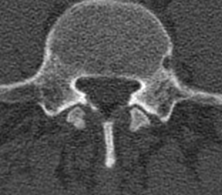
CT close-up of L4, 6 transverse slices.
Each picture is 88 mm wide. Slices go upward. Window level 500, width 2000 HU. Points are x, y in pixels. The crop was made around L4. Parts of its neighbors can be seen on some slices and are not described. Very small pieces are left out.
Image 1, axial, parts of L4: right inferior articular process of L4 at (75, 117); left inferior articular process of L4 at (139, 119).
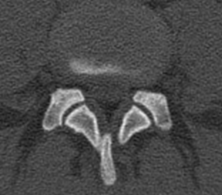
Image 2, axial, parts of L4: right lamina of L4 at (89, 128); left lamina of L4 at (129, 126); right inferior articular process of L4 at (73, 119); left inferior articular process of L4 at (144, 120); spinous process of L4 at (108, 173).
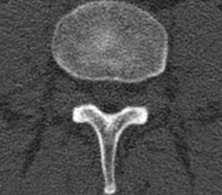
Image 3, axial, parts of L4: vertebral body of L4 at (102, 40); right lamina of L4 at (100, 121); left lamina of L4 at (131, 114); spinous process of L4 at (108, 148).
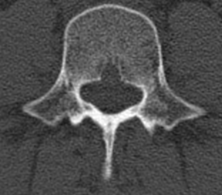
Image 4, axial, parts of L4: vertebral body of L4 at (106, 40); right pedicle of L4 at (64, 88); left pedicle of L4 at (158, 92); right transverse process of L4 at (33, 108); left transverse process of L4 at (185, 111); right lamina and pars region of L4 at (52, 112); left lamina and pars region of L4 at (151, 116); spinous process of L4 at (109, 139).
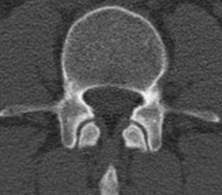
Image 5, axial, parts of L4: vertebral body of L4 at (108, 46); right pedicle of L4 at (72, 93); left pedicle of L4 at (152, 96); right transverse process of L4 at (13, 110); left transverse process of L4 at (209, 116); right superior articular process of L4 at (78, 113); left superior articular process of L4 at (143, 114); right lamina and pars region of L4 at (60, 108); left lamina and pars region of L4 at (162, 110).
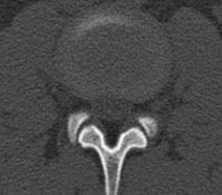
Image 6, axial, parts of L4: vertebral body of L4 at (92, 21); right superior articular process of L4 at (74, 122); left superior articular process of L4 at (150, 125).
Summary: Widths on image 4: right pedicle about 11 mm, left pedicle about 11 mm. The interpedicular distance on image 4 is about 24 mm. The bony canal measures about 13 mm from front to back in the midline. The body is about 42 mm wide and 30 mm deep at mid-height.